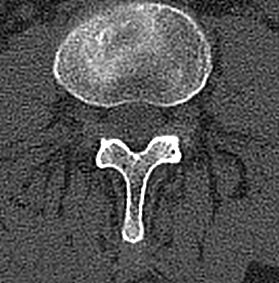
Lumbar spine CT, cropped around L3, axial slice.
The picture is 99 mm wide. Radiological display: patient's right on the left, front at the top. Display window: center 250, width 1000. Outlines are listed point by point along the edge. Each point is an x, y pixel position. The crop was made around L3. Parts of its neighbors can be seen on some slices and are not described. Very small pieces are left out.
The vertebral body of L3 is at outline (122, 0) (183, 7) (205, 29) (215, 72) (187, 105) (98, 110) (55, 86) (50, 56) (61, 32).
Position of the right lamina of L3: outline (101, 137) (118, 137) (137, 152) (137, 175) (122, 176) (111, 169) (96, 167) (93, 158).
Left lamina of L3: outline (155, 135) (176, 135) (179, 138) (181, 162) (162, 165) (150, 175) (137, 175) (137, 152).
Position of the spinous process of L3: outline (123, 175) (150, 175) (144, 202) (144, 239) (135, 244) (123, 240).
- The slice cuts L3 through the vertebral body, both laminae and the spinous process.